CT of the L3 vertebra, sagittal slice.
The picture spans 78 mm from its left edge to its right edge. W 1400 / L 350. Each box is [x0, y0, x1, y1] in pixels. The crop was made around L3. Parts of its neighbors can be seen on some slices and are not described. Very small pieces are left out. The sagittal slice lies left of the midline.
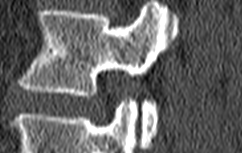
{"vertebral body of L3": "box [17, 8, 113, 99]", "left pedicle of L3": "box [103, 26, 128, 72]", "left superior articular process of L3": "box [131, 0, 176, 55]", "left lamina and pars region of L3": "box [127, 25, 158, 77]", "left inferior articular process of L3": "box [139, 102, 159, 149]"}
Parts of L3 on this slice: the vertebral body, the left pedicle, the left superior articular process, the left lamina and pars region and the left inferior articular process.